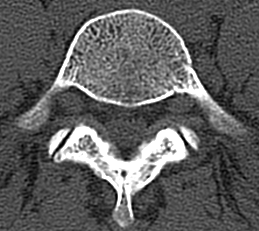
Lumbar spine CT, cropped around L5, transverse slice.
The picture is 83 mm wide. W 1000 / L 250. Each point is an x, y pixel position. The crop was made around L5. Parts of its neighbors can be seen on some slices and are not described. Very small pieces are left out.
Findings: Of L5, the slice shows the vertebral body, both pedicles, both transverse processes, both laminae with the pars regions and the spinous process.
The vertebral body of L5 is at (130, 58).
Right pedicle of L5: (45, 104).
Left pedicle of L5: (199, 93).
Position of the right transverse process of L5: (28, 118).
Left transverse process of L5: (238, 130).
Position of the right lamina and pars region of L5: (84, 144).
Left lamina and pars region of L5: (152, 155).
Spinous process of L5: (126, 187).